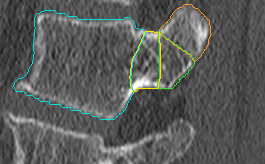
CT of the L1 vertebra, sagittal slice, with colored outlines.
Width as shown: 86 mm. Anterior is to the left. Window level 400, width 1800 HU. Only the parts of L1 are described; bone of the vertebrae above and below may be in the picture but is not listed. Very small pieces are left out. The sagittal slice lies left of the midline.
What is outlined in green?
The left lamina and pars region of L1.
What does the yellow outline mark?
The left pedicle of L1.
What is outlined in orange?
The left superior articular process of L1.
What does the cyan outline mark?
The vertebral body of L1.